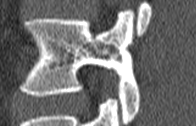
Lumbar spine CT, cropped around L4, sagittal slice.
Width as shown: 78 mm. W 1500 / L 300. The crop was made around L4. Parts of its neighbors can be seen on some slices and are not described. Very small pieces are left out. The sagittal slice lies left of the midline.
- Parts of L4 on this slice: the vertebral body, the left pedicle, the left superior articular process, the left lamina and pars region and the left inferior articular process.